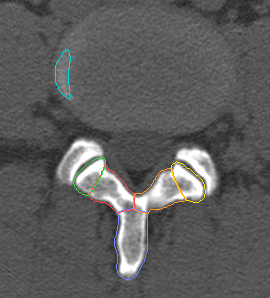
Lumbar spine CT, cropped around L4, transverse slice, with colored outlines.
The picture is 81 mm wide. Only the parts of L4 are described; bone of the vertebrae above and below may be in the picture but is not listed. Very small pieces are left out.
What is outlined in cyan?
The vertebral body of L4.
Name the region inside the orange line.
The left lamina of L4.
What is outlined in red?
The right lamina of L4.
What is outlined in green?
The right inferior articular process of L4.
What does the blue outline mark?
The spinous process of L4.
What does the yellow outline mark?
The left inferior articular process of L4.